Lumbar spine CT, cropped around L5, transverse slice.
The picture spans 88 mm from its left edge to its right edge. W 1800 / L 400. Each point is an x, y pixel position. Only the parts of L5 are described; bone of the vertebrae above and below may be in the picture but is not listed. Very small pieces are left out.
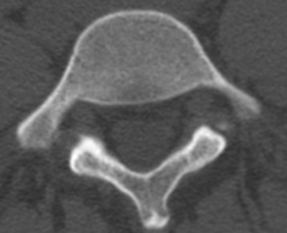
The slice cuts L5 through the vertebral body, both pedicles, both transverse processes, both laminae with the pars regions and the spinous process.
The vertebral body of L5 is at (126, 58).
Right pedicle of L5: (48, 115).
Left pedicle of L5: (222, 85).
Position of the right transverse process of L5: (27, 132).
Left transverse process of L5: (247, 98).
Position of the right lamina and pars region of L5: (90, 157).
The left lamina and pars region of L5 is at (207, 144).
The spinous process of L5 is at (153, 209).